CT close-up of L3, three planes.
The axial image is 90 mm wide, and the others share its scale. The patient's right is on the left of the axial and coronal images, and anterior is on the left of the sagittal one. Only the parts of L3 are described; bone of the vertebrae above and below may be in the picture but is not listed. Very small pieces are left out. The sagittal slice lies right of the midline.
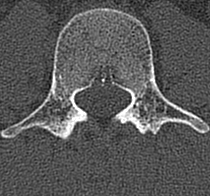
Image 1, axial, parts of L3: the vertebral body, both pedicles, both transverse processes, the right superior articular process and both laminae with the pars regions.
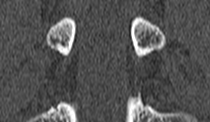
Image 2, coronal, parts of L3: both pedicles.
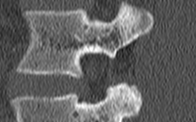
Image 3, sagittal, parts of L3: the vertebral body, the right pedicle, the right superior articular process and the right lamina and pars region.
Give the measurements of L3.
On image 1 the right pedicle is about 12 mm wide and the left pedicle about 13 mm. The interpedicular distance on image 1 is about 23 mm.